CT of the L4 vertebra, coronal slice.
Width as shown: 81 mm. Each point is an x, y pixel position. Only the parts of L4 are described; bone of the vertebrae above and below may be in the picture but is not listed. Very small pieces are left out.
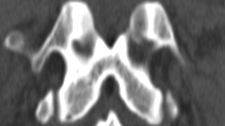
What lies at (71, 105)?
The right inferior articular process of L4.
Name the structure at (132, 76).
The left lamina and pars region of L4.
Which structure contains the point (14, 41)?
The right transverse process of L4.
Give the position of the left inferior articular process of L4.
(148, 104).
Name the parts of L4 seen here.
The right transverse process, both superior articular processes, both laminae with the pars regions and both inferior articular processes.